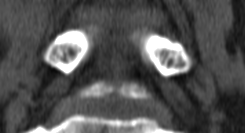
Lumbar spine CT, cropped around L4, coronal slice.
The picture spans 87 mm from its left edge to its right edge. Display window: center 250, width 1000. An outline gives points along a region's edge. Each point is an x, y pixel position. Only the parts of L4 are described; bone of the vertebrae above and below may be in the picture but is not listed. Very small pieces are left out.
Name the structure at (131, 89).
The vertebral body of L4.
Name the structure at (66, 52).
The right pedicle of L4.
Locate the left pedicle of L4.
Outline (153, 33) (183, 44) (191, 61) (189, 72) (165, 78) (155, 71) (143, 55).
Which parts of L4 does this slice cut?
The vertebral body and both pedicles.
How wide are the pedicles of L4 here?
On this slice the right pedicle is about 13 mm wide and the left pedicle about 14 mm.